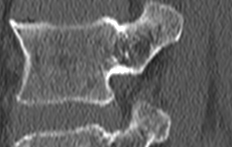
CT of the L3 vertebra, sagittal slice.
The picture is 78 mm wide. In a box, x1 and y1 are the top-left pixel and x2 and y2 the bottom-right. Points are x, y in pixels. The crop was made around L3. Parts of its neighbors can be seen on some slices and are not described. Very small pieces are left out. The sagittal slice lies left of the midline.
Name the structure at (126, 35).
The left pedicle of L3.
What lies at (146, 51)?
The left lamina and pars region of L3.
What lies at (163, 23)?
The left superior articular process of L3.
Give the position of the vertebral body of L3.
Box x1=8 y1=16 x2=121 y2=107.
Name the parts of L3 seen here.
The vertebral body, the left pedicle, the left superior articular process and the left lamina and pars region.